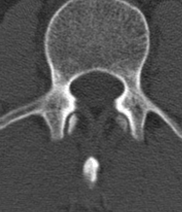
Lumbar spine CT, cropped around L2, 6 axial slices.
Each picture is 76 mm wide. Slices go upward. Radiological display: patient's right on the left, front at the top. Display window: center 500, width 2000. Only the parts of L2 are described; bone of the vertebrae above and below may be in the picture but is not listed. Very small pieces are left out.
Image 1, axial, parts of L2: both inferior articular processes and the spinous process.
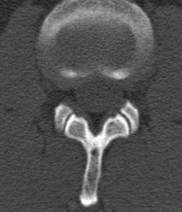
Image 2, axial, parts of L2: both laminae, both inferior articular processes and the spinous process.
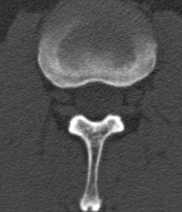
Image 3, axial, parts of L2: the vertebral body, both laminae and the spinous process.
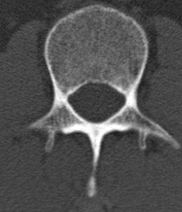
Image 4, axial, parts of L2: the vertebral body, both pedicles, both transverse processes, both laminae with the pars regions and the spinous process.
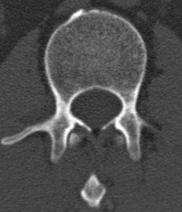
Image 5, axial, parts of L2: the vertebral body, both pedicles, the right transverse process, both superior articular processes and both laminae with the pars regions.
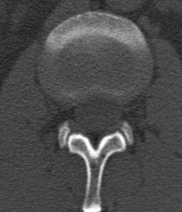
Image 6, axial, parts of L2: the vertebral body and both superior articular processes.
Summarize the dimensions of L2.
- Widths on image 5: right pedicle about 7 mm, left pedicle about 7 mm.
- On image 5 the pedicles lie about 20 mm apart.
- Midline anteroposterior diameter of the bony canal: about 15 mm.
- The body is about 42 mm wide and 32 mm deep at mid-height.